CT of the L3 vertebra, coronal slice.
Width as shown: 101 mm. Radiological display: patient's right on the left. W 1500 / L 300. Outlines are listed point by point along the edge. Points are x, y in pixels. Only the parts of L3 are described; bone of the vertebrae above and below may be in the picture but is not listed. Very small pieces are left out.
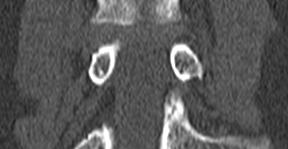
The slice cuts L3 through both pedicles. On this slice the right pedicle is about 9 mm wide and the left pedicle about 10 mm. On this slice the pedicles lie about 20 mm apart.
{"right pedicle of L3": "outline 111,44 118,50 113,74 105,84 94,85 87,75 92,53 100,45", "left pedicle of L3": "outline 176,42 186,43 198,55 205,70 202,78 195,77 186,82 177,79 169,57 170,49"}